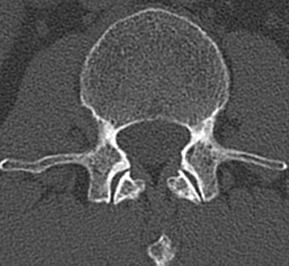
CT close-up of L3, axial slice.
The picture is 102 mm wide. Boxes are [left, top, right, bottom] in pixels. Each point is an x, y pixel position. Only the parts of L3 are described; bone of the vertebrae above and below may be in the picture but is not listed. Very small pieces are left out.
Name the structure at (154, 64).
The vertebral body of L3.
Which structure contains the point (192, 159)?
The left superior articular process of L3.
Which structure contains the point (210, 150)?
The left lamina and pars region of L3.
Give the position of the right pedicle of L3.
Box [97, 126, 121, 144].
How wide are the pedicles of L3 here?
On this slice the right pedicle is about 7 mm wide and the left pedicle about 9 mm.